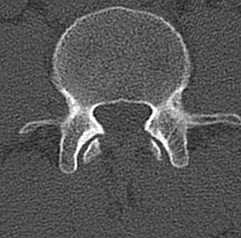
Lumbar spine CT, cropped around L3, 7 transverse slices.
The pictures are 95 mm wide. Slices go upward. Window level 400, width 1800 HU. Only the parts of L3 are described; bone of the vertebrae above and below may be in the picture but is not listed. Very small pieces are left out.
Image 1, axial, parts of L3: both inferior articular processes.
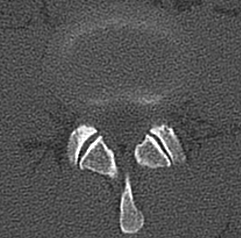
Image 2, axial, parts of L3: both laminae, both inferior articular processes and the spinous process.
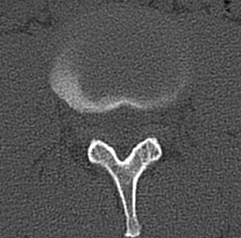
Image 3, axial, parts of L3: the vertebral body, both laminae and the spinous process.
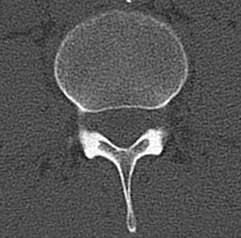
Image 4, axial, parts of L3: the vertebral body, both laminae and the spinous process.
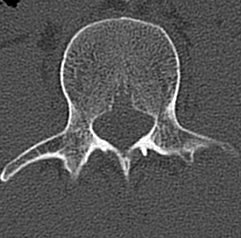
Image 5, axial, parts of L3: the vertebral body, both pedicles, both transverse processes, the right superior articular process, both laminae with the pars regions and the spinous process.
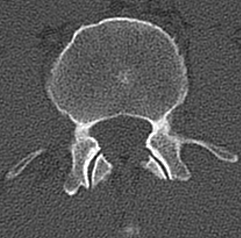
Image 6, axial, parts of L3: the vertebral body, both pedicles, both transverse processes, both superior articular processes and both laminae with the pars regions.
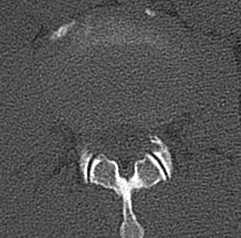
Image 7, axial, parts of L3: the vertebral body and both superior articular processes.
- Widths on image 5: right pedicle about 11 mm, left pedicle about 10 mm.
- The interpedicular distance on image 5 is about 23 mm.
- The bony canal measures about 15 mm from front to back in the midline.
- The body is about 48 mm wide and 37 mm deep at mid-height.